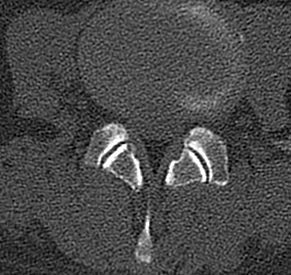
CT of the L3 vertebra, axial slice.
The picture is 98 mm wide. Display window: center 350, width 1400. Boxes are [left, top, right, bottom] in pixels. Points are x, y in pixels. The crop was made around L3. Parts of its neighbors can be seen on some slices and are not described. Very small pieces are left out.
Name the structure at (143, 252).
The spinous process of L3.
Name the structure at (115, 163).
The right inferior articular process of L3.
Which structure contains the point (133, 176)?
The right lamina of L3.
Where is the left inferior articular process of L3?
Box [176, 149, 207, 184].